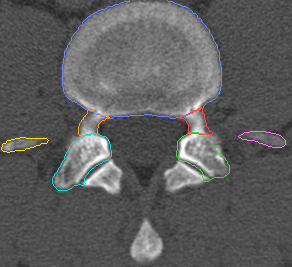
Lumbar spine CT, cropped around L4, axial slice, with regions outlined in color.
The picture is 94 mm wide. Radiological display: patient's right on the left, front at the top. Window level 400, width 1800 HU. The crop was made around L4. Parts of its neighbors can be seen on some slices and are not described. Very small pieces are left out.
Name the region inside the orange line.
The right pedicle of L4.
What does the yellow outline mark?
The right transverse process of L4.
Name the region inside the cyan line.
The right superior articular process of L4.
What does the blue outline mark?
The vertebral body of L4.
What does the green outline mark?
The left superior articular process of L4.
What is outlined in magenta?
The left transverse process of L4.
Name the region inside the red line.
The left pedicle of L4.